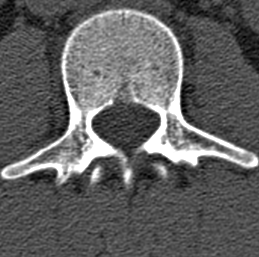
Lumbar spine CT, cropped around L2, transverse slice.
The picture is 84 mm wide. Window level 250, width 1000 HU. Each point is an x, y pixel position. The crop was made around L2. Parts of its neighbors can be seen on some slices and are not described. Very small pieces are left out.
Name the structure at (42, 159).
The right transverse process of L2.
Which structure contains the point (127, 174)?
The spinous process of L2.
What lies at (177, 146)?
The left lamina and pars region of L2.
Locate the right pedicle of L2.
(78, 126).
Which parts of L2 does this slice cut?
The vertebral body, both pedicles, both transverse processes, both laminae with the pars regions and the spinous process.
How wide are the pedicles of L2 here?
Widths on this slice: right pedicle about 8 mm, left pedicle about 8 mm.